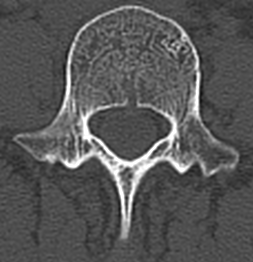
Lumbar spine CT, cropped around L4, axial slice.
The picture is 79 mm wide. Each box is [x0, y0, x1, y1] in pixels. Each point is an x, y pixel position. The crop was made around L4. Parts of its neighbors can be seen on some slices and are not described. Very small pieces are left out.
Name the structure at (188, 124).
The left pedicle of L4.
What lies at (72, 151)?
The right lamina and pars region of L4.
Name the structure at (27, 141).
The right transverse process of L4.
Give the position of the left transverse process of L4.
Box [215, 139, 240, 162].
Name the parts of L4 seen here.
The vertebral body, both pedicles, both transverse processes, both laminae with the pars regions and the spinous process.